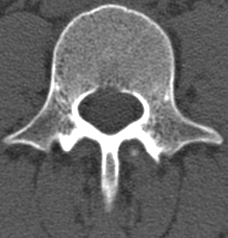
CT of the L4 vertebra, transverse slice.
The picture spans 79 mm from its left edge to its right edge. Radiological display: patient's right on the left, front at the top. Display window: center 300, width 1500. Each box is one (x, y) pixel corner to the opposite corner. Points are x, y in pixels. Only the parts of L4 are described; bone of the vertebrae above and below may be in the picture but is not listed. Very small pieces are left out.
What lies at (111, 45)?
The vertebral body of L4.
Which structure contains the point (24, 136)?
The right transverse process of L4.
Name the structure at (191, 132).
The left transverse process of L4.
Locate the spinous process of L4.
Box (100, 158) to (120, 210).
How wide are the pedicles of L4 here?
On this slice the right pedicle is about 12 mm wide and the left pedicle about 11 mm.